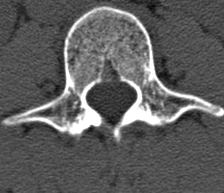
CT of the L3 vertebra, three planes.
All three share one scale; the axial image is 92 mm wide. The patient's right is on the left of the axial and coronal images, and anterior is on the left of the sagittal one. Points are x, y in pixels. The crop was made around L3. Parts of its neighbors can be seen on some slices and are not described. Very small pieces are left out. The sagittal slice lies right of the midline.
Image 1, axial, parts of L3: vertebral body of L3 at (105, 43); right pedicle of L3 at (73, 94); left pedicle of L3 at (151, 87); right transverse process of L3 at (42, 114); left transverse process of L3 at (182, 103); right lamina and pars region of L3 at (64, 117); left lamina and pars region of L3 at (157, 112).
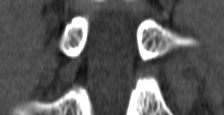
Image 2, coronal, parts of L3: right pedicle of L3 at (73, 40); left pedicle of L3 at (153, 40); left transverse process of L3 at (177, 41).
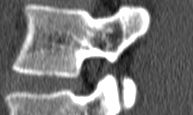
Image 3, sagittal, parts of L3: vertebral body of L3 at (53, 45); right pedicle of L3 at (94, 43); right superior articular process of L3 at (132, 22); right lamina and pars region of L3 at (114, 44); right inferior articular process of L3 at (128, 86).
Summary: On image 1 the right pedicle is about 10 mm wide and the left pedicle about 11 mm. The interpedicular distance on image 1 is about 20 mm.